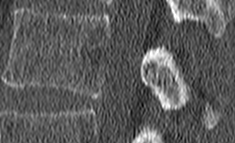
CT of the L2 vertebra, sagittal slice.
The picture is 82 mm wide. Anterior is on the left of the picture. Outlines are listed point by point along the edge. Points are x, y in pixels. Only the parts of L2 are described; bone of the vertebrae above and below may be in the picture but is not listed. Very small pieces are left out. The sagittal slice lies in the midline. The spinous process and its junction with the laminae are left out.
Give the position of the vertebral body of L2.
Outline (19, 6) (53, 14) (111, 13) (113, 31) (104, 56) (107, 86) (99, 101) (69, 91) (20, 91) (3, 85) (0, 73) (10, 47) (12, 12).
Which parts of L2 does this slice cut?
The vertebral body.
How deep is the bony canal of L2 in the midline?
The bony canal measures about 13 mm from front to back in the midline.